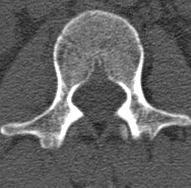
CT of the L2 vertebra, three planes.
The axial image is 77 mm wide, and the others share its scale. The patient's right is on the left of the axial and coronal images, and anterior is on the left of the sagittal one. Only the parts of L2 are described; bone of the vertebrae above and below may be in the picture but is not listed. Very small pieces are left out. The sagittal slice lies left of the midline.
Image 1, axial, parts of L2: the vertebral body, both pedicles, both transverse processes, both superior articular processes and both laminae with the pars regions.
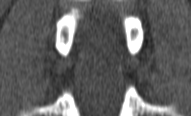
Image 2, coronal, parts of L2: the vertebral body and both pedicles.
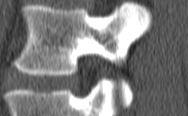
Image 3, sagittal, parts of L2: the vertebral body, the left pedicle, the left superior articular process, the left lamina and pars region and the left inferior articular process.
Widths on image 1: right pedicle about 8 mm, left pedicle about 7 mm. On image 1 the pedicles lie about 21 mm apart.